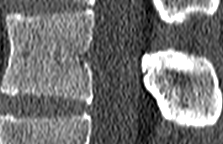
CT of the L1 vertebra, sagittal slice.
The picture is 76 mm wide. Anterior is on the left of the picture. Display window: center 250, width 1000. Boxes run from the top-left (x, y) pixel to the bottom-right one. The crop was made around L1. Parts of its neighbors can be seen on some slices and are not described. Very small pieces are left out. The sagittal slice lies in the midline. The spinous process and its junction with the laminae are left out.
Parts of L1 on this slice: the vertebral body. Body height: about 28 mm anterior, 27 mm central, 36 mm posterior. Midline anteroposterior diameter of the bony canal: about 17 mm.
{"vertebral body of L1": "box (0, 0) to (97, 104)"}